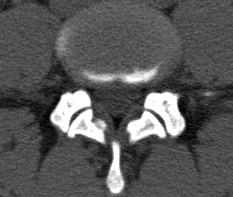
Lumbar spine CT, cropped around L5, axial slice.
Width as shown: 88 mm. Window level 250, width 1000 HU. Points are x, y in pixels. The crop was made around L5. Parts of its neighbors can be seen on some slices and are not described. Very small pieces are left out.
Position of the vertebral body of L5: (133, 75).
The left transverse process of L5 is at (211, 92).
The right superior articular process of L5 is at (69, 103).
Position of the left superior articular process of L5: (165, 103).
- The slice cuts L5 through the vertebral body, the left transverse process and both superior articular processes.